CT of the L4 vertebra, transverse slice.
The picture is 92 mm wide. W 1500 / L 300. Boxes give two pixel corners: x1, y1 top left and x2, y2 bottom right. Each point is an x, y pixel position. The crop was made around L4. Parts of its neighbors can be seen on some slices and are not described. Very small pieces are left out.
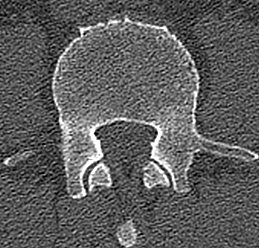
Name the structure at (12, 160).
The right transverse process of L4.
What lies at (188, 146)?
The left lamina and pars region of L4.
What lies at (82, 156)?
The right superior articular process of L4.
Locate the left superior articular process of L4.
Box x1=150 y1=139 x2=191 y2=194.